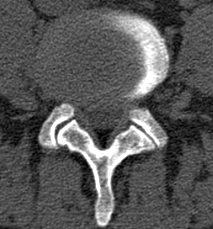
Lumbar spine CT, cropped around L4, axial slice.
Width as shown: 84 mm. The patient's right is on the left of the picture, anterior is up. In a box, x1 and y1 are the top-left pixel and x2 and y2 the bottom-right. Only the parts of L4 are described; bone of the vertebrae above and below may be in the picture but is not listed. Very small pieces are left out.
- Parts of L4 on this slice: the vertebral body, both laminae, both inferior articular processes and the spinous process.
Vertebral body of L4: box x1=103 y1=12 x2=170 y2=96.
Right lamina of L4: box x1=68 y1=127 x2=106 y2=166.
Position of the left lamina of L4: box x1=105 y1=129 x2=144 y2=165.
Right inferior articular process of L4: box x1=57 y1=119 x2=80 y2=147.
The left inferior articular process of L4 is at box x1=128 y1=124 x2=155 y2=152.
The spinous process of L4 is at box x1=89 y1=164 x2=118 y2=227.